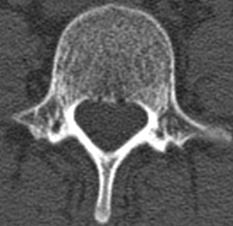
Lumbar spine CT, cropped around L4, axial slice.
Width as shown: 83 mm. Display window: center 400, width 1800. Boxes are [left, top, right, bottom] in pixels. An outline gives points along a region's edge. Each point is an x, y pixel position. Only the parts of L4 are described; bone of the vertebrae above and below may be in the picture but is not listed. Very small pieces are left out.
- The slice cuts L4 through the vertebral body, both pedicles, both transverse processes, both laminae with the pars regions and the spinous process.
- On this slice the pedicles lie about 25 mm apart.
The vertebral body of L4 is at box [47, 3, 177, 110].
The right pedicle of L4 is at box [33, 90, 79, 119].
Position of the left pedicle of L4: box [143, 99, 188, 126].
Position of the right transverse process of L4: box [8, 106, 36, 127].
The left transverse process of L4 is at box [181, 118, 232, 144].
Right lamina and pars region of L4: outline 33,119 77,119 89,137 108,152 106,167 95,165 74,138 66,137 58,146 51,145 46,139 43,141 34,138 28,127.
Left lamina and pars region of L4: box [106, 126, 185, 167].
Position of the spinous process of L4: box [93, 165, 120, 224].